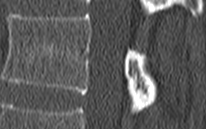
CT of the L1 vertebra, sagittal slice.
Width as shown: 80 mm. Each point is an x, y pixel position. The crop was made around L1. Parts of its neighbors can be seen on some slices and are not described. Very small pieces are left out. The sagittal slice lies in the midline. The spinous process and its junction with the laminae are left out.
- Parts of L1 on this slice: the vertebral body.
- The body is about 28 mm high at the front, 26 mm centrally and 32 mm at the back.
- Midline anteroposterior diameter of the bony canal: about 14 mm.
The vertebral body of L1 is at (54, 51).